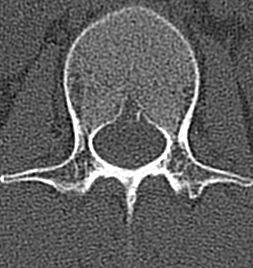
CT of the L2 vertebra, transverse slice.
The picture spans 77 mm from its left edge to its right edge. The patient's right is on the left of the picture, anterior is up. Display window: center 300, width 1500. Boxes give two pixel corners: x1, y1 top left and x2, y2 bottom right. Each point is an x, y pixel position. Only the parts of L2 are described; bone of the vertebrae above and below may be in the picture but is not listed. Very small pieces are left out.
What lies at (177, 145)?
The left pedicle of L2.
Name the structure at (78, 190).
The right superior articular process of L2.
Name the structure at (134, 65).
The vertebral body of L2.
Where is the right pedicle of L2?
Box x1=69 y1=137 x2=96 y2=158.
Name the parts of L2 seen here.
The vertebral body, both pedicles, both transverse processes, the right superior articular process, both laminae with the pars regions and the spinous process.